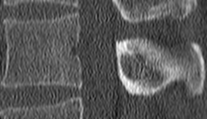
Lumbar spine CT, cropped around L1, sagittal slice.
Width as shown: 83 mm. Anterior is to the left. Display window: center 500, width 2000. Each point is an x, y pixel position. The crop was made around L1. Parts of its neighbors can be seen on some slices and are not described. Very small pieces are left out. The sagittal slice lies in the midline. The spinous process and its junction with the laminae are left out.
Of L1, the slice shows the vertebral body. The bony canal measures about 14 mm from front to back in the midline.
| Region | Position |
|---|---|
| vertebral body of L1 | (41, 52) |